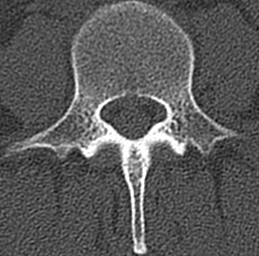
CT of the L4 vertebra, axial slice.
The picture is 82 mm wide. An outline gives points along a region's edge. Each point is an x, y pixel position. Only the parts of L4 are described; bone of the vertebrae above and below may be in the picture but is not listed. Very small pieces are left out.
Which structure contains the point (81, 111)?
The right pedicle of L4.
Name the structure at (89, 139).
The right lamina and pars region of L4.
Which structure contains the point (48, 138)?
The right transverse process of L4.
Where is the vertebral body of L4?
Outline 133,0 165,10 192,38 192,91 163,105 136,97 103,107 74,95 70,47 79,26 101,6.
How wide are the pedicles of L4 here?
Widths on this slice: right pedicle about 10 mm, left pedicle about 10 mm.